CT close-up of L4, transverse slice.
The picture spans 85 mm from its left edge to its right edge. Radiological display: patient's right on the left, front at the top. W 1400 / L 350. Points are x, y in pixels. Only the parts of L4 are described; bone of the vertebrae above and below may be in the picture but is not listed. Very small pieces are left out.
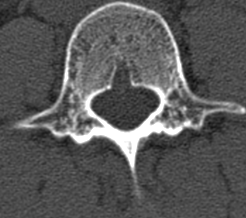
Parts of L4 on this slice: the vertebral body, both pedicles, both transverse processes, both laminae with the pars regions and the spinous process. On this slice the pedicles lie about 22 mm apart.
The vertebral body of L4 is at (120, 43).
Position of the right pedicle of L4: (73, 101).
Position of the left pedicle of L4: (177, 95).
Position of the right transverse process of L4: (39, 120).
Left transverse process of L4: (207, 108).
The right lamina and pars region of L4 is at (81, 130).
Left lamina and pars region of L4: (172, 123).
Position of the spinous process of L4: (133, 169).